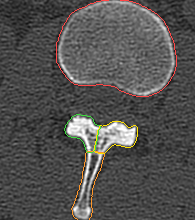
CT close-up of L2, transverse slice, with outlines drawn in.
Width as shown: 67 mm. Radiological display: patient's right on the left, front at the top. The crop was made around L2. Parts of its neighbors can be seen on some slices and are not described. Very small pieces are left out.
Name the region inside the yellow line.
The left lamina of L2.
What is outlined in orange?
The spinous process of L2.
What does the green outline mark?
The right lamina of L2.
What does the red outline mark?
The vertebral body of L2.